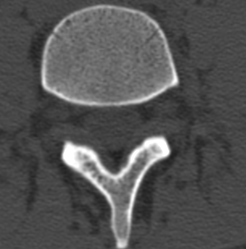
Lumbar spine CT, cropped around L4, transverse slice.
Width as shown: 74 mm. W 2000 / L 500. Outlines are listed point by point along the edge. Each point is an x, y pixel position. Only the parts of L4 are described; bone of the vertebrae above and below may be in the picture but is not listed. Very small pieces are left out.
Parts of L4 on this slice: the vertebral body, both laminae and the spinous process.
The vertebral body of L4 is at outline 94,2 141,8 162,23 180,75 170,91 142,106 87,109 41,90 40,55 50,28.
Right lamina of L4: outline 65,140 94,147 107,167 118,172 119,189 98,191 65,167 59,159.
The left lamina of L4 is at outline 158,134 167,137 171,155 154,166 140,186 119,189 117,170 129,152 144,138.
Spinous process of L4: outline 135,186 139,186 139,193 132,215 129,245 127,248 116,248 109,228 111,211 99,190.